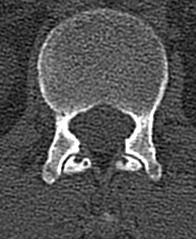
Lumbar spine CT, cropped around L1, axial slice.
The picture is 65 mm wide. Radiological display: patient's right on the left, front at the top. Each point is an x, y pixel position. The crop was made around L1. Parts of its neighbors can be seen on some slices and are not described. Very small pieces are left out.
Findings: Of L1, the slice shows the vertebral body, both pedicles and both superior articular processes.
The vertebral body of L1 is at (99, 56).
Position of the right pedicle of L1: (62, 123).
The left pedicle of L1 is at (143, 123).
Right superior articular process of L1: (63, 146).
Position of the left superior articular process of L1: (141, 145).